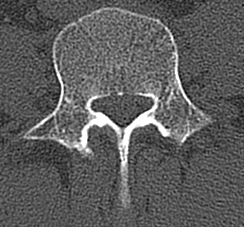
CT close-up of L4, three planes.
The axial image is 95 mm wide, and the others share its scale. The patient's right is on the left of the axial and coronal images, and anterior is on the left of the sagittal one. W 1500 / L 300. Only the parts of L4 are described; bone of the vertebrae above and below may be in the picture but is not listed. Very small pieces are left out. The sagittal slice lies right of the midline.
Image 1, axial, parts of L4: the vertebral body, both pedicles, both transverse processes, the right superior articular process, both laminae with the pars regions and the spinous process.
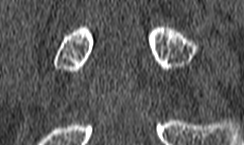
Image 2, coronal, parts of L4: both pedicles and the left transverse process.
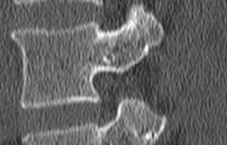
Image 3, sagittal, parts of L4: the vertebral body, the right pedicle, the right superior articular process and the right lamina and pars region.
Widths on image 1: right pedicle about 13 mm, left pedicle about 14 mm. The interpedicular distance on image 1 is about 23 mm. Midline anteroposterior diameter of the bony canal: about 11 mm.